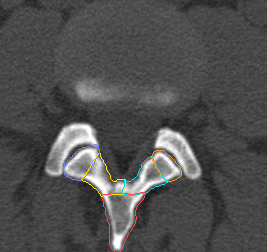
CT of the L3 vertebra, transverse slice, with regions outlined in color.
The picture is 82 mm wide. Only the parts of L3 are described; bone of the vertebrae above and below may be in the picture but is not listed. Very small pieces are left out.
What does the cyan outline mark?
The left lamina of L3.
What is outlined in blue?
The right inferior articular process of L3.
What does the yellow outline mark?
The right lamina of L3.
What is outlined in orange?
The left inferior articular process of L3.
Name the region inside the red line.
The spinous process of L3.